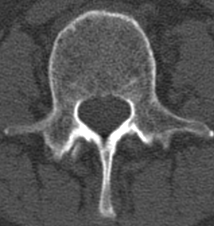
CT of the L4 vertebra, three planes.
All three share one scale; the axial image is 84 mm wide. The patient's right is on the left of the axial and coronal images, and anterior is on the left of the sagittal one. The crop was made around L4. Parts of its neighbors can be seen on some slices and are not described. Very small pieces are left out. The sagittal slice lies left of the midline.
Image 1, axial, parts of L4: the vertebral body, both pedicles, both transverse processes, both superior articular processes, both laminae with the pars regions and the spinous process.
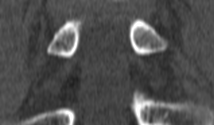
Image 2, coronal, parts of L4: both pedicles.
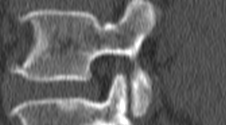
Image 3, sagittal, parts of L4: the vertebral body, the left pedicle, the left superior articular process, the left lamina and pars region and the left inferior articular process.
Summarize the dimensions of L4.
Widths on image 1: right pedicle about 10 mm, left pedicle about 12 mm. The interpedicular distance on image 1 is about 20 mm. Midline anteroposterior diameter of the bony canal: about 14 mm.